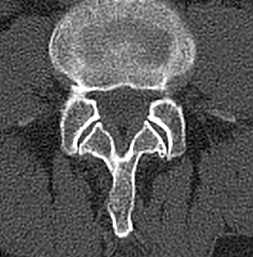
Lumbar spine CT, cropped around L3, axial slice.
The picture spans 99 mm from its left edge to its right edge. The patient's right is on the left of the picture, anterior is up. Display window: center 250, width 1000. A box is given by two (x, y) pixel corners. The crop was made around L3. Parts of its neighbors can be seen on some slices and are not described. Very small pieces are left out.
Right lamina of L3: box (90, 130)-(125, 168).
Position of the left lamina of L3: box (124, 130)-(157, 168).
Position of the right inferior articular process of L3: box (77, 123)-(106, 155).
Left inferior articular process of L3: box (141, 121)-(169, 158).
Position of the spinous process of L3: box (106, 164)-(137, 238).
Findings: The slice cuts L3 through both laminae, both inferior articular processes and the spinous process.